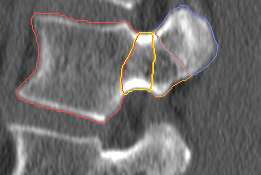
CT close-up of L1, sagittal slice, with outlines drawn in.
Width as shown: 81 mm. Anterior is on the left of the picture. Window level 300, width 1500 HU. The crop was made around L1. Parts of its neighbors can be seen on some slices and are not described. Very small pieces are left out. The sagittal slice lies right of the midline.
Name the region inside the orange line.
The right lamina and pars region of L1.
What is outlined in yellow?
The right pedicle of L1.
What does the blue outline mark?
The right superior articular process of L1.
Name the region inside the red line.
The vertebral body of L1.